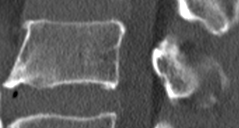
CT close-up of L4, sagittal slice.
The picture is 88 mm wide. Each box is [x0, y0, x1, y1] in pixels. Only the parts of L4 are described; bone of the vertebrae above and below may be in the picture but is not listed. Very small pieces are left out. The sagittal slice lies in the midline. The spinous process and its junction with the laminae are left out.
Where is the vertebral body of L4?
Box [2, 17, 126, 91].
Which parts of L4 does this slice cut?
The vertebral body.
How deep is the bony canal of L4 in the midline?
The bony canal measures about 11 mm from front to back in the midline.